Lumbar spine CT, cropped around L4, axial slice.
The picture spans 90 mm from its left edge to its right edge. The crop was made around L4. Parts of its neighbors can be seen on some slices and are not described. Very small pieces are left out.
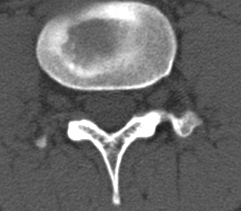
Parts of L4 on this slice: the vertebral body, the left transverse process, the right lamina, the left lamina and pars region and the spinous process.